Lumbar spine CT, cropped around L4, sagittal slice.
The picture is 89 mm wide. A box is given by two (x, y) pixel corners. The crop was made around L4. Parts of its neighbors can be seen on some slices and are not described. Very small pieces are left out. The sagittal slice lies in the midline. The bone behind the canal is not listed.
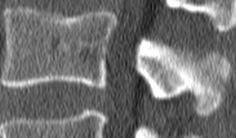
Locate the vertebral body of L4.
Box (0, 7)-(118, 89).
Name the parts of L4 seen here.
The vertebral body.
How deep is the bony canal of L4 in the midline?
The bony canal measures about 11 mm from front to back in the midline.